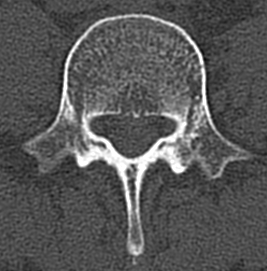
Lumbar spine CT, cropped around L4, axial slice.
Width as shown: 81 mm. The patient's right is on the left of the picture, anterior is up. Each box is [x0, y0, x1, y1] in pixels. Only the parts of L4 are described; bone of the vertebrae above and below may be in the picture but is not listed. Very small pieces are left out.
The slice cuts L4 through the vertebral body, both pedicles, both transverse processes, both laminae with the pars regions and the spinous process. On this slice the pedicles lie about 25 mm apart.
Vertebral body of L4: box [61, 13, 207, 119].
The right pedicle of L4 is at box [47, 98, 98, 136].
Position of the left pedicle of L4: box [163, 100, 221, 140].
The right transverse process of L4 is at box [23, 130, 48, 159].
Position of the left transverse process of L4: box [219, 135, 254, 164].
Position of the right lamina and pars region of L4: box [37, 133, 135, 188].
Position of the left lamina and pars region of L4: box [134, 138, 227, 188].
The spinous process of L4 is at box [123, 186, 145, 259].